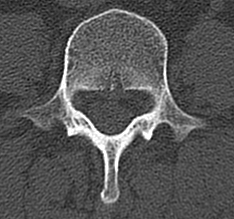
Lumbar spine CT, cropped around L4, transverse slice.
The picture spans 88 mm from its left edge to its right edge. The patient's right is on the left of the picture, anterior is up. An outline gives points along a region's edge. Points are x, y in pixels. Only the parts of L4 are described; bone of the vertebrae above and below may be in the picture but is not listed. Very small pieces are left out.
Parts of L4 on this slice: the vertebral body, both pedicles, both transverse processes, both laminae with the pars regions and the spinous process.
Position of the vertebral body of L4: outline (111, 8) (145, 16) (162, 30) (169, 45) (170, 90) (111, 96) (60, 84) (64, 49) (75, 27).
Position of the right pedicle of L4: outline (60, 84) (65, 84) (76, 91) (73, 104) (80, 112) (45, 108) (44, 104) (53, 96).
The left pedicle of L4 is at outline (165, 90) (171, 91) (181, 109) (178, 116) (145, 115) (152, 108) (152, 95).
Right transverse process of L4: outline (39, 104) (44, 104) (47, 108) (41, 121) (33, 122) (22, 117) (4, 118) (9, 110).
Left transverse process of L4: outline (181, 110) (200, 118) (207, 125) (187, 134) (182, 130) (177, 117).
The right lamina and pars region of L4 is at outline (45, 109) (84, 113) (102, 132) (111, 135) (110, 158) (103, 157) (84, 136) (67, 137) (64, 127) (60, 124) (51, 131) (35, 126) (34, 122) (42, 119).
Position of the left lamina and pars region of L4: outline (143, 114) (177, 117) (182, 129) (187, 133) (185, 140) (175, 142) (172, 133) (168, 129) (158, 129) (150, 141) (145, 141) (140, 135) (137, 135) (120, 159) (111, 159) (111, 135) (121, 132) (134, 117).
The spinous process of L4 is at outline (103, 157) (120, 159) (121, 196) (115, 204) (108, 207) (104, 207) (98, 198) (103, 185).